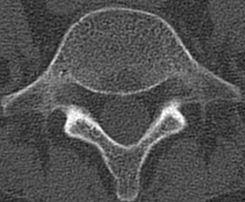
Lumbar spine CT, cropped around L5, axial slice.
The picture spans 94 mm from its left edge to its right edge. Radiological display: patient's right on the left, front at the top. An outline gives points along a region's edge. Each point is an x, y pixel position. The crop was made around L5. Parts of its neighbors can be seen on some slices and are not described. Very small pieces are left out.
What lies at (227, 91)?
The left transverse process of L5.
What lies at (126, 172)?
The spinous process of L5.
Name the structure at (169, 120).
The left lamina and pars region of L5.
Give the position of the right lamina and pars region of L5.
Outline (30, 98) (57, 98) (62, 104) (73, 104) (88, 109) (112, 138) (125, 144) (126, 158) (103, 160) (93, 146) (64, 136) (65, 114) (62, 111) (56, 111) (47, 118) (39, 114) (32, 114).